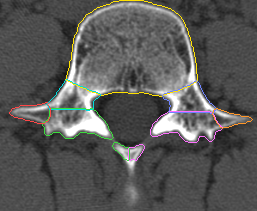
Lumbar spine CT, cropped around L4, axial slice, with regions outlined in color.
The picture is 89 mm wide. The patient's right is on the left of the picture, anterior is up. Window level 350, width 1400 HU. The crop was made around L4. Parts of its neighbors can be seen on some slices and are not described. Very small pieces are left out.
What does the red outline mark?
The right transverse process of L4.
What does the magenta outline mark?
The left lamina and pars region of L4.
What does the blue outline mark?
The left pedicle of L4.
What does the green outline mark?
The right lamina and pars region of L4.
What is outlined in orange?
The left transverse process of L4.
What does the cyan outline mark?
The right pedicle of L4.
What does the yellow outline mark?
The vertebral body of L4.